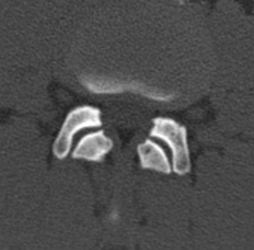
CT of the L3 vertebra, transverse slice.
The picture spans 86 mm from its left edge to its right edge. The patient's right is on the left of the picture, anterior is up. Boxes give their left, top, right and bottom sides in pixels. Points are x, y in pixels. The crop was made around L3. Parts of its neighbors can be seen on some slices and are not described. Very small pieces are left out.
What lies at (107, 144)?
The right lamina of L3.
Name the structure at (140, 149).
The left lamina of L3.
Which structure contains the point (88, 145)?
The right inferior articular process of L3.
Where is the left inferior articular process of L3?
Box left=143, top=138, right=172, bottom=175.
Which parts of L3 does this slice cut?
Both laminae and both inferior articular processes.